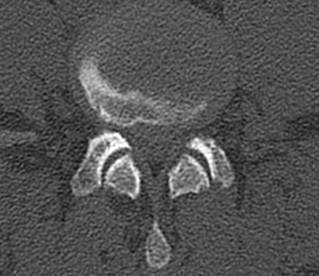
CT close-up of L4, axial slice.
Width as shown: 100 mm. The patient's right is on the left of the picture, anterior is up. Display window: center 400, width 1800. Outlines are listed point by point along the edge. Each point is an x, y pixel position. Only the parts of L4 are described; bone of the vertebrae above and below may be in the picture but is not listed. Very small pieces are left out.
The slice cuts L4 through both laminae, both inferior articular processes and the spinous process.
Right lamina of L4: outline 132,159 142,172 142,192 137,201 112,191.
Left lamina of L4: outline 182,158 202,190 171,199 168,193 168,172.
Right inferior articular process of L4: outline 124,153 132,154 131,163 113,189 104,188 102,183 106,169 115,158.
The left inferior articular process of L4 is at outline 185,154 194,155 205,166 211,181 207,190 199,186 186,167 182,157.
Spinous process of L4: outline 155,221 172,247 170,262 160,270 151,269 145,260 145,240.